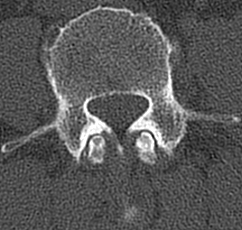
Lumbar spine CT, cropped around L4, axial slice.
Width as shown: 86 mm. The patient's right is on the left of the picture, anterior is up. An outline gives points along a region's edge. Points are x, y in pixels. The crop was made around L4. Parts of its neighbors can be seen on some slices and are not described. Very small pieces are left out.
Of L4, the slice shows the vertebral body, both pedicles, both transverse processes, both superior articular processes and both laminae with the pars regions. On this slice the pedicles lie about 21 mm apart.
Position of the vertebral body of L4: outline 99,4 152,16 175,45 173,78 143,96 92,100 55,94 43,46 58,26.
Right pedicle of L4: outline 56,93 91,98 92,101 87,106 89,113 54,121 57,111.
Left pedicle of L4: outline 170,78 173,78 176,98 183,104 182,111 148,110 148,101 143,95.
The right transverse process of L4 is at outline 54,121 55,130 50,133 29,142 11,153 5,154 1,152 1,146 8,140 23,136.
Position of the left transverse process of L4: outline 183,106 206,113 235,114 241,122 234,126 225,126 207,121 193,121 186,125 180,113.
Right superior articular process of L4: outline 88,113 96,115 107,125 103,132 89,139 80,164 73,166 72,157 66,149 68,140 75,123.
Left superior articular process of L4: outline 146,111 160,114 168,123 177,146 174,150 174,157 168,158 165,155 149,131 133,128 136,120.
Right lamina and pars region of L4: outline 86,113 75,124 67,148 57,136 54,121 74,118.
Position of the left lamina and pars region of L4: outline 151,111 175,111 183,115 186,135 177,146 168,124 159,114.